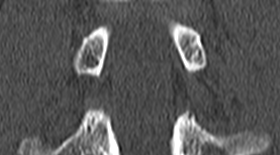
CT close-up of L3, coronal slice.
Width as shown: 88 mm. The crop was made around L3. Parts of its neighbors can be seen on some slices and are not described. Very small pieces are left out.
Parts of L3 on this slice: the vertebral body and both pedicles. Widths on this slice: right pedicle about 10 mm, left pedicle about 9 mm.